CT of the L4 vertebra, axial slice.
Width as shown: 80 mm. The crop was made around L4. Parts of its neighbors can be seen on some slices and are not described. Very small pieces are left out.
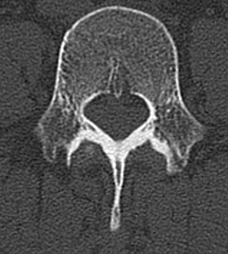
- Of L4, the slice shows the vertebral body, both pedicles, both transverse processes, both laminae with the pars regions and the spinous process.
- Widths on this slice: right pedicle about 12 mm, left pedicle about 12 mm.
- On this slice the pedicles lie about 22 mm apart.